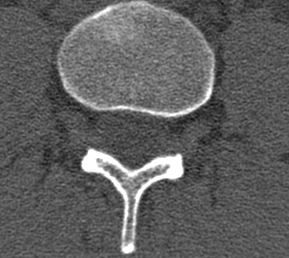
Lumbar spine CT, cropped around L4, axial slice.
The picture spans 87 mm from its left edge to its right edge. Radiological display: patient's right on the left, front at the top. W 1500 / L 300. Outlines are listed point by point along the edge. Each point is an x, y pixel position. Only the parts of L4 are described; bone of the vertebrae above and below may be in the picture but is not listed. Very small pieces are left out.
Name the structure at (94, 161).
The right lamina of L4.
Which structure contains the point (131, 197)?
The spinous process of L4.
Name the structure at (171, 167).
The left lamina of L4.
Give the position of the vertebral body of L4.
Outline 127,0 177,9 203,31 218,60 207,107 165,121 96,113 64,93 53,61 59,37 81,16.